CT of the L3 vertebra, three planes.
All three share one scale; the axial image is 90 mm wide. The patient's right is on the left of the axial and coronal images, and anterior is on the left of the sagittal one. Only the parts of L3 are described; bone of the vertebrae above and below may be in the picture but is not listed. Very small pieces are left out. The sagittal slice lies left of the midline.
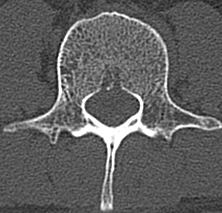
Image 1, axial, parts of L3: the vertebral body, both pedicles, both transverse processes, both laminae with the pars regions and the spinous process.
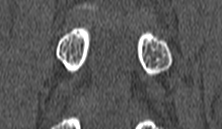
Image 2, coronal, parts of L3: both pedicles.
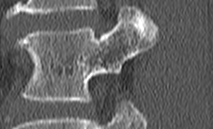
Image 3, sagittal, parts of L3: the vertebral body, the left pedicle, the left superior articular process and the left lamina and pars region.
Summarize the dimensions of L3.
- On image 1 the right pedicle is about 12 mm wide and the left pedicle about 13 mm.
- The interpedicular distance on image 1 is about 22 mm.
- The bony canal measures about 13 mm from front to back in the midline.